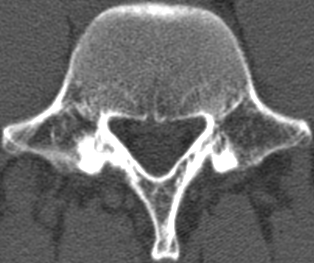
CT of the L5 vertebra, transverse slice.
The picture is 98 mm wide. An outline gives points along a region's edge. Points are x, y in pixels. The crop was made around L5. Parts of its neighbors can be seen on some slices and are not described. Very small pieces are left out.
The slice cuts L5 through the vertebral body, both pedicles, both transverse processes, both laminae with the pars regions and the spinous process.
Position of the vertebral body of L5: outline (161, 0) (218, 14) (245, 53) (256, 88) (205, 117) (159, 124) (153, 116) (142, 123) (110, 118) (58, 87) (95, 15).
Right pedicle of L5: outline (59, 87) (94, 107) (98, 106) (109, 116) (109, 128) (62, 126) (61, 119) (47, 111).
Position of the left pedicle of L5: outline (255, 88) (267, 110) (256, 113) (254, 124) (219, 123) (205, 126) (204, 117) (209, 112).
The right transverse process of L5 is at outline (45, 113) (56, 114) (62, 126) (56, 127) (45, 151) (34, 156) (6, 154) (0, 146) (1, 128).
The left transverse process of L5 is at outline (256, 112) (277, 112) (306, 121) (313, 135) (313, 142) (310, 145) (277, 146) (254, 126).
The right lamina and pars region of L5 is at outline (57, 125) (112, 129) (141, 165) (161, 173) (162, 193) (134, 195) (109, 162) (94, 175) (55, 173) (42, 155).
Left lamina and pars region of L5: outline (218, 123) (252, 123) (280, 148) (254, 165) (225, 175) (215, 173) (209, 162) (205, 161) (193, 176) (186, 194) (162, 193) (161, 173) (177, 160) (185, 145) (204, 126).
The spinous process of L5 is at outline (159, 193) (185, 193) (176, 220) (178, 260) (154, 260) (149, 253) (154, 232) (146, 207) (137, 195).